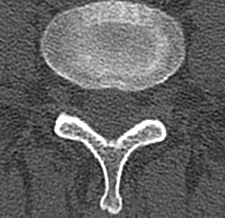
CT close-up of L4, transverse slice.
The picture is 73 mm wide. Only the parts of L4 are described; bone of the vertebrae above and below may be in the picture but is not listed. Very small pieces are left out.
Findings: The slice cuts L4 through the vertebral body, both laminae and the spinous process.